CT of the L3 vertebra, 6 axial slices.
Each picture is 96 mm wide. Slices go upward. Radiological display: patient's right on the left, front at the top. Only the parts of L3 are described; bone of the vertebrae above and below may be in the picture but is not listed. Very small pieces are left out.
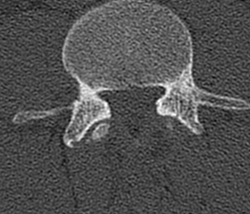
Image 1, axial, parts of L3: both inferior articular processes.
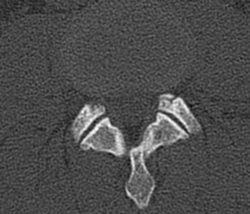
Image 2, axial, parts of L3: both laminae, both inferior articular processes and the spinous process.
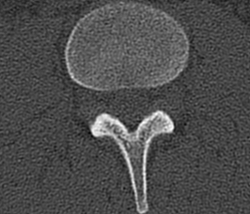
Image 3, axial, parts of L3: the vertebral body, both laminae and the spinous process.
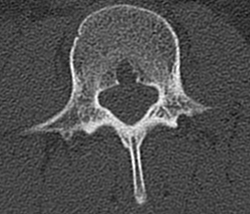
Image 4, axial, parts of L3: the vertebral body, both pedicles, the right transverse process, both laminae with the pars regions and the spinous process.
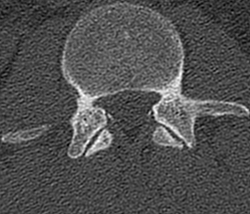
Image 5, axial, parts of L3: the vertebral body, both pedicles, both transverse processes, both superior articular processes and both laminae with the pars regions.
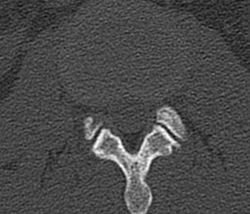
Image 6, axial, parts of L3: both superior articular processes.
Widths on image 4: right pedicle about 11 mm, left pedicle about 11 mm. On image 4 the pedicles lie about 22 mm apart. Midline anteroposterior diameter of the bony canal: about 13 mm. The body is about 43 mm wide and 31 mm deep at mid-height.